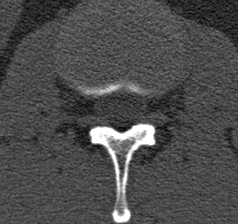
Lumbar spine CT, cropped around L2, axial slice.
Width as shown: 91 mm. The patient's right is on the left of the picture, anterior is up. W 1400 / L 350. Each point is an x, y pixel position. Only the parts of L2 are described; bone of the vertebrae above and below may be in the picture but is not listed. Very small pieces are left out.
The slice cuts L2 through the vertebral body, both laminae and the spinous process.
Vertebral body of L2: (108, 89).
Right lamina of L2: (108, 137).
Left lamina of L2: (140, 134).
Spinous process of L2: (121, 214).